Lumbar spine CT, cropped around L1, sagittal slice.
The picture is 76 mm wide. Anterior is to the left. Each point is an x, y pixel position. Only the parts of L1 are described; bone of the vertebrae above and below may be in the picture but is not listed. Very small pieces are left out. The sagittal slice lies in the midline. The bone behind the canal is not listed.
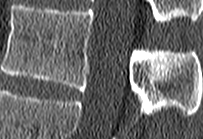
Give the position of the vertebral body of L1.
(51, 45).
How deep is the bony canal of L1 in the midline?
The bony canal measures about 15 mm from front to back in the midline.